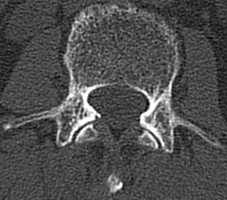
Lumbar spine CT, cropped around L3, transverse slice.
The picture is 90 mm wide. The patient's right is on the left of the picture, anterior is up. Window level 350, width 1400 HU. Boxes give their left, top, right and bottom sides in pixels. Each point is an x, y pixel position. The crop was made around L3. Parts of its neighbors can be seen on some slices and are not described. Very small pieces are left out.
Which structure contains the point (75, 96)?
The right pedicle of L3.
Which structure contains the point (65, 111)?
The right lamina and pars region of L3.
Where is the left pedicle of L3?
Box left=146, top=92, right=176, bottom=117.
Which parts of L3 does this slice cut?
The vertebral body, both pedicles, both transverse processes, both superior articular processes and both laminae with the pars regions.
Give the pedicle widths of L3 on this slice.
On this slice the right pedicle is about 8 mm wide and the left pedicle about 10 mm.